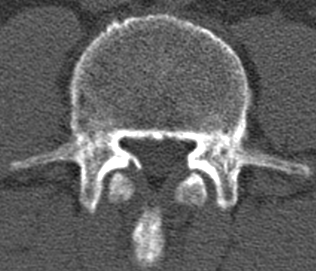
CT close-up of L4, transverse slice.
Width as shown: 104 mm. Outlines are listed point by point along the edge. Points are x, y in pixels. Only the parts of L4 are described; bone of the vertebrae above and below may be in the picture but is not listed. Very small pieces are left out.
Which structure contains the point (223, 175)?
The left superior articular process of L4.
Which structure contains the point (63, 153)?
The right transverse process of L4.
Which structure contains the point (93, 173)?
The right superior articular process of L4.
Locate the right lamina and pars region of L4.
Outline 119,142 121,147 113,147 94,155 81,168 71,162 75,144 115,144.
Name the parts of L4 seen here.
The vertebral body, both pedicles, both transverse processes, both superior articular processes and both laminae with the pars regions.